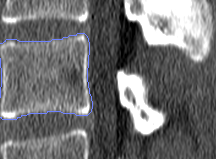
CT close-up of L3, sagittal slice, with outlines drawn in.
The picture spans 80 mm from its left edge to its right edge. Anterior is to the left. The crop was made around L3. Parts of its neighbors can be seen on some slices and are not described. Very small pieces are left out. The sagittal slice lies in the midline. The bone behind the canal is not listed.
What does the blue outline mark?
The vertebral body of L3.